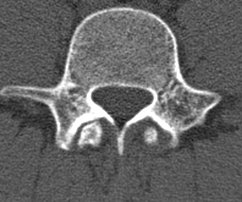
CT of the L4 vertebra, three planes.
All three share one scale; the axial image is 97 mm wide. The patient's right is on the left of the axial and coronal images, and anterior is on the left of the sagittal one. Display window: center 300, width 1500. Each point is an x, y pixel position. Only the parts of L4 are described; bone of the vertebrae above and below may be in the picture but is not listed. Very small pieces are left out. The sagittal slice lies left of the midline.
Image 1, axial, parts of L4: vertebral body of L4 at (122, 46); right pedicle of L4 at (67, 89); left pedicle of L4 at (177, 91); right transverse process of L4 at (45, 95); left transverse process of L4 at (203, 100); right superior articular process of L4 at (68, 126); left superior articular process of L4 at (166, 125); right lamina and pars region of L4 at (58, 108); left lamina and pars region of L4 at (184, 115); spinous process of L4 at (120, 142).
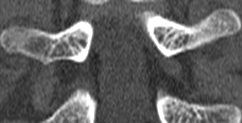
Image 2, coronal, parts of L4: vertebral body of L4 at (145, 18); right pedicle of L4 at (73, 44); left pedicle of L4 at (171, 38); right transverse process of L4 at (32, 42); left transverse process of L4 at (223, 22).
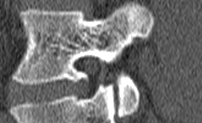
Image 3, sagittal, parts of L4: vertebral body of L4 at (53, 39); left pedicle of L4 at (92, 39); left superior articular process of L4 at (130, 20); left lamina and pars region of L4 at (113, 47); left inferior articular process of L4 at (129, 97).
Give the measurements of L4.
On image 1 the right pedicle is about 14 mm wide and the left pedicle about 15 mm. On image 1 the pedicles lie about 23 mm apart.